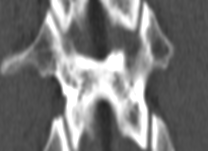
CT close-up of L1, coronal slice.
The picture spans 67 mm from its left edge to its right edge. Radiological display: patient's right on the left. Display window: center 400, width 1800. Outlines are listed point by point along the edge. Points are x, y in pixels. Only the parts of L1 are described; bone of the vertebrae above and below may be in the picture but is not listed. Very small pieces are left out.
Parts of L1 on this slice: the right transverse process, both superior articular processes, both laminae with the pars regions and both inferior articular processes.
The right transverse process of L1 is at outline 30,46 29,64 26,68 11,75 0,73 0,62 3,58.
The right superior articular process of L1 is at outline 50,4 56,6 63,17 64,45 45,52 37,36.
The left superior articular process of L1 is at outline 143,1 154,9 165,35 161,44 153,49 140,49 138,42.
Position of the right lamina and pars region of L1: outline 38,36 46,52 73,45 93,58 102,59 102,101 96,107 94,137 78,121 64,115 64,100 56,79 39,77 27,68 31,45.
Position of the left lamina and pars region of L1: outline 165,36 175,45 172,64 166,71 155,70 150,75 146,91 149,108 133,120 122,136 109,104 102,100 102,58 113,48 125,49 132,58 139,48 157,47.
Right inferior articular process of L1: outline 63,115 75,118 82,124 85,134 79,145 69,138 62,121.
Left inferior articular process of L1: outline 148,107 151,113 148,147 140,149 125,134 133,119.